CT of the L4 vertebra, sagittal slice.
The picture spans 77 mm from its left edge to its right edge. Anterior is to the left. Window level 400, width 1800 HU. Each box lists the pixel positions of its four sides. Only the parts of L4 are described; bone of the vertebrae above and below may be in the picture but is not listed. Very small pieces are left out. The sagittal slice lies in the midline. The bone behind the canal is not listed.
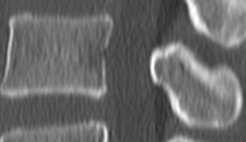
Of L4, the slice shows the vertebral body. The body is about 26 mm high at the front, 24 mm centrally and 26 mm at the back. The bony canal measures about 13 mm from front to back in the midline.
{"vertebral body of L4": "box left=0, top=15, right=114, bottom=99"}